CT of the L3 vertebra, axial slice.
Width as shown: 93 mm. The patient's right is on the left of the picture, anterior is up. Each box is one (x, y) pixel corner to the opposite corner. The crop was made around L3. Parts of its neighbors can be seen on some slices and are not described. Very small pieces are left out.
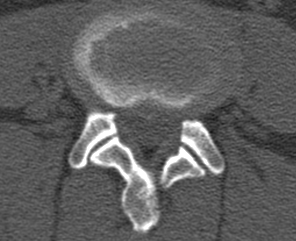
Of L3, the slice shows both laminae, both inferior articular processes and the spinous process.
{"right lamina of L3": "box (107, 143) to (145, 200)", "left lamina of L3": "box (144, 154) to (188, 192)", "right inferior articular process of L3": "box (89, 135) to (122, 168)", "left inferior articular process of L3": "box (177, 146) to (207, 179)", "spinous process of L3": "box (121, 191) to (160, 233)"}